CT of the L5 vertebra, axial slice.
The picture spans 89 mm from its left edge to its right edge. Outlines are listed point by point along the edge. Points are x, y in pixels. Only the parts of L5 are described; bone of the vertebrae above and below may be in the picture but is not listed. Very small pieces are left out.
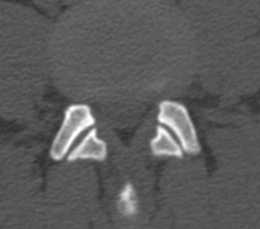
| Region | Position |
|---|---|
| right superior articular process of L5 | outline (84, 103) (91, 108) (94, 124) (77, 137) (62, 160) (51, 160) (48, 150) (66, 110) |
| left superior articular process of L5 | outline (164, 101) (179, 103) (191, 114) (201, 148) (198, 154) (184, 152) (171, 129) (158, 122) (157, 108) |
The slice cuts L5 through both superior articular processes.